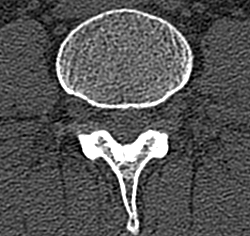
Lumbar spine CT, cropped around L4, axial slice.
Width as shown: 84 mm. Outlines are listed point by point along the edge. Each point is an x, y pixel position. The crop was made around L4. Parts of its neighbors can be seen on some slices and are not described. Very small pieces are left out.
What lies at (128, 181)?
The spinous process of L4.
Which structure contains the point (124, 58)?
The vertebral body of L4.
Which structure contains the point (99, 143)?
The right lamina of L4.
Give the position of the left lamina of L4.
Outline (148, 129) (169, 135) (167, 156) (151, 160) (140, 171) (127, 171) (126, 144).
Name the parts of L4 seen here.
The vertebral body, both laminae and the spinous process.